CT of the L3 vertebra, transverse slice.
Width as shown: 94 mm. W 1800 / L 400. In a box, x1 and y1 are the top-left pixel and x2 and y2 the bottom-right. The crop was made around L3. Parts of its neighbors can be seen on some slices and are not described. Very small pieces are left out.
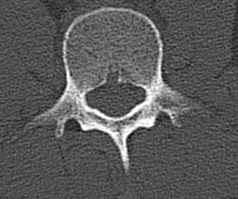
The vertebral body of L3 is at box x1=61 y1=5 x2=164 y2=93.
The right pedicle of L3 is at box x1=55 y1=85 x2=88 y2=105.
Left pedicle of L3: box x1=142 y1=80 x2=183 y2=103.
The right transverse process of L3 is at box x1=30 y1=110 x2=51 y2=126.
Left transverse process of L3: box x1=181 y1=96 x2=198 y2=113.
Right lamina and pars region of L3: box x1=49 y1=102 x2=121 y2=139.
Left lamina and pars region of L3: box x1=119 y1=101 x2=184 y2=138.
Spinous process of L3: box x1=113 y1=137 x2=130 y2=173.
Parts of L3 on this slice: the vertebral body, both pedicles, both transverse processes, both laminae with the pars regions and the spinous process. Widths on this slice: right pedicle about 10 mm, left pedicle about 9 mm.